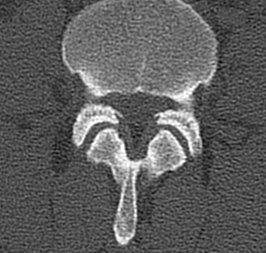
Lumbar spine CT, cropped around L3, axial slice.
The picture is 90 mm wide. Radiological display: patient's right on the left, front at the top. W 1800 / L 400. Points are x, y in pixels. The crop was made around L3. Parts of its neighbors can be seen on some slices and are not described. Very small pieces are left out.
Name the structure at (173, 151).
The left inferior articular process of L3.
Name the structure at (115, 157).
The right lamina of L3.
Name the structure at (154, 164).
The left lamina of L3.
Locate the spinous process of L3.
(126, 218).
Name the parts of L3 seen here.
Both laminae, both inferior articular processes and the spinous process.